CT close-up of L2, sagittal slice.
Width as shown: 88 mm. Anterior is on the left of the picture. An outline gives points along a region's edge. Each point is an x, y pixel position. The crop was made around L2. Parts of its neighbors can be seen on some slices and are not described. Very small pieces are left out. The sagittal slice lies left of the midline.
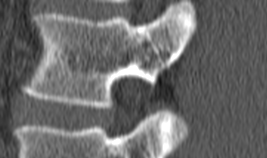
Parts of L2 on this slice: the vertebral body, the left pedicle, the left superior articular process, the left lamina and pars region and the left inferior articular process.
The vertebral body of L2 is at outline 46,11 90,20 127,17 132,24 119,55 112,108 42,102 21,91 42,50 30,18.
Left pedicle of L2: outline 143,23 148,27 145,79 119,78 118,59 125,37 132,25.
The left superior articular process of L2 is at outline 173,0 190,0 196,8 198,28 186,48 166,43 151,31 151,21.
Position of the left lamina and pars region of L2: outline 148,23 151,30 161,40 185,48 177,62 161,75 157,84 149,84 144,80.
Left inferior articular process of L2: outline 177,116 182,116 184,120 185,134 182,137 178,127.